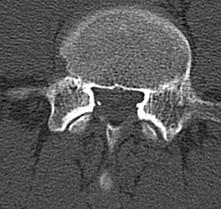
CT close-up of L4, 7 transverse slices.
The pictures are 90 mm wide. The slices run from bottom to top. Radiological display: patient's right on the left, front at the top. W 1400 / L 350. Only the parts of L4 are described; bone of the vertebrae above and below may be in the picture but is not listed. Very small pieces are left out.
Image 1, axial, parts of L4: both inferior articular processes and the spinous process.
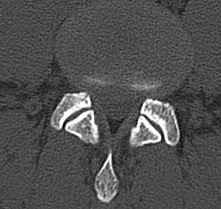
Image 2, axial, parts of L4: both laminae, both inferior articular processes and the spinous process.
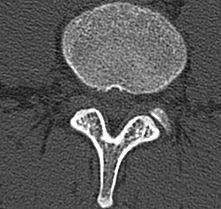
Image 3, axial, parts of L4: the vertebral body, both laminae, the left inferior articular process and the spinous process.
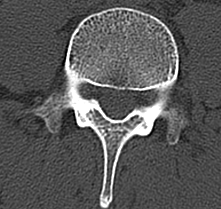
Image 4, axial, parts of L4: the vertebral body, both pedicles, both transverse processes, both laminae with the pars regions and the spinous process.
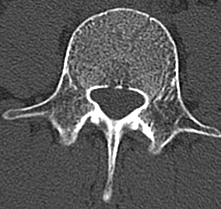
Image 5, axial, parts of L4: the vertebral body, both pedicles, both transverse processes, both superior articular processes, both laminae with the pars regions and the spinous process.
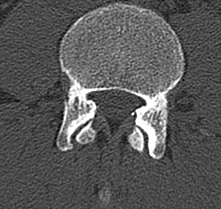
Image 6, axial, parts of L4: the vertebral body, both pedicles, both superior articular processes and both laminae with the pars regions.
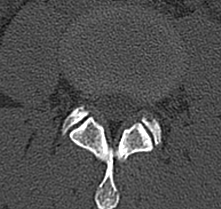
Image 7, axial, parts of L4: both superior articular processes.
Summary: Widths on image 5: right pedicle about 14 mm, left pedicle about 16 mm. The interpedicular distance on image 5 is about 25 mm. Midline anteroposterior diameter of the bony canal: about 13 mm. The body is about 49 mm wide and 34 mm deep at mid-height.